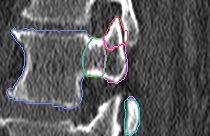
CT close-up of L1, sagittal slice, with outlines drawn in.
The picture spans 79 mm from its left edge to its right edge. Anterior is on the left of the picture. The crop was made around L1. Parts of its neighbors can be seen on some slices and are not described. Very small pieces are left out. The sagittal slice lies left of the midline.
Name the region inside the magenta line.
The left lamina and pars region of L1.
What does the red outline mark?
The left superior articular process of L1.
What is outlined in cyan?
The left inferior articular process of L1.
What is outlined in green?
The left pedicle of L1.
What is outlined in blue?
The vertebral body of L1.